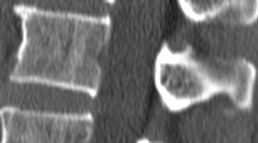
Lumbar spine CT, cropped around L1, sagittal slice.
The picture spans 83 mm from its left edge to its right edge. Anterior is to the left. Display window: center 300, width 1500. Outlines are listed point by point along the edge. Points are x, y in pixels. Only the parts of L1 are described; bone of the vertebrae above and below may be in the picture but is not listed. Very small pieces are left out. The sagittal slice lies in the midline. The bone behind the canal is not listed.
Of L1, the slice shows the vertebral body. The body is about 26 mm high at the front, 25 mm centrally and 28 mm at the back. Midline anteroposterior diameter of the bony canal: about 16 mm.
The vertebral body of L1 is at outline (16, 5) (111, 15) (111, 40) (102, 56) (104, 78) (95, 99) (56, 86) (9, 82) (22, 37).